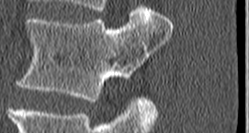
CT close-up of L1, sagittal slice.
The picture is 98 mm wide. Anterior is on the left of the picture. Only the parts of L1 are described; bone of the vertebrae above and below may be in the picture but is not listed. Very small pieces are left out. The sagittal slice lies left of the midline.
- Of L1, the slice shows the vertebral body, the left pedicle, the left superior articular process and the left lamina and pars region.